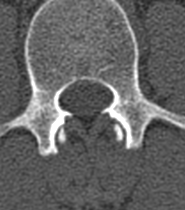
CT of the L1 vertebra, 6 transverse slices.
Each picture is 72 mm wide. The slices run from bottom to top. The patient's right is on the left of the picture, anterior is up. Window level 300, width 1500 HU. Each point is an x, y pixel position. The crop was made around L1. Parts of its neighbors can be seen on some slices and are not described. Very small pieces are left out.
Image 1, axial, parts of L1: right inferior articular process of L1 at (61, 136); left inferior articular process of L1 at (118, 131).
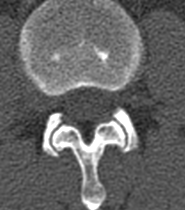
Image 2, axial, parts of L1: right lamina of L1 at (74, 139); left lamina of L1 at (101, 139); right inferior articular process of L1 at (58, 142); left inferior articular process of L1 at (117, 134); spinous process of L1 at (92, 193).
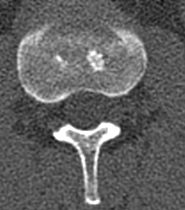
Image 3, axial, parts of L1: vertebral body of L1 at (53, 62); right lamina of L1 at (68, 134); left lamina of L1 at (105, 131); spinous process of L1 at (88, 158).
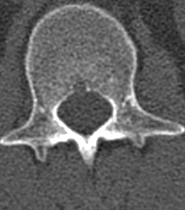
Image 4, axial, parts of L1: vertebral body of L1 at (77, 47); right pedicle of L1 at (38, 111); left pedicle of L1 at (126, 107); right transverse process of L1 at (17, 136); left transverse process of L1 at (161, 127); right superior articular process of L1 at (43, 156); right lamina and pars region of L1 at (40, 134); left lamina and pars region of L1 at (137, 131); spinous process of L1 at (87, 154).
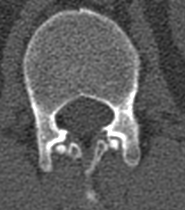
Image 5, axial, parts of L1: vertebral body of L1 at (73, 54); right pedicle of L1 at (38, 114); left pedicle of L1 at (125, 110); right superior articular process of L1 at (53, 135); left superior articular process of L1 at (129, 140); right lamina and pars region of L1 at (40, 126); left lamina and pars region of L1 at (131, 123).
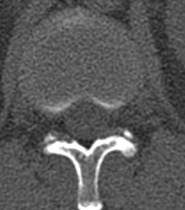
Image 6, axial, parts of L1: vertebral body of L1 at (62, 21); right superior articular process of L1 at (49, 139); left superior articular process of L1 at (129, 149).
Widths on image 4: right pedicle about 11 mm, left pedicle about 11 mm. On image 4 the pedicles lie about 20 mm apart. Midline anteroposterior diameter of the bony canal: about 15 mm. The body is about 43 mm wide and 34 mm deep at mid-height.